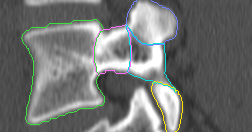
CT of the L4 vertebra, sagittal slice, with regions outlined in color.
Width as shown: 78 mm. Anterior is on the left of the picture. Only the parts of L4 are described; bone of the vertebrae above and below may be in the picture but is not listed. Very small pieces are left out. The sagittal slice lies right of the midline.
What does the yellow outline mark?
The right inferior articular process of L4.
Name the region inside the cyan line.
The right lamina and pars region of L4.
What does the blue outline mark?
The right superior articular process of L4.
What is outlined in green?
The vertebral body of L4.
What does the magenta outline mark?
The right pedicle of L4.